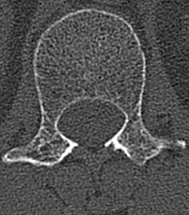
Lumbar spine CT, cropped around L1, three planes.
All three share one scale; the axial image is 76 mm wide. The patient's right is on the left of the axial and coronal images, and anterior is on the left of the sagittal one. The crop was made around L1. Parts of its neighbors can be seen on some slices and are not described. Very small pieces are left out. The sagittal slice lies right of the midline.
Image 1, axial, parts of L1: the vertebral body, both pedicles, both transverse processes, the left superior articular process and both laminae with the pars regions.
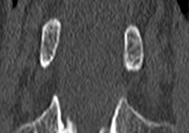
Image 2, coronal, parts of L1: both pedicles.
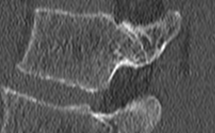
Image 3, sagittal, parts of L1: the vertebral body, the right pedicle, the right superior articular process and the right lamina and pars region.
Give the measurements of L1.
On image 1 the right pedicle is about 8 mm wide and the left pedicle about 7 mm. The interpedicular distance on image 1 is about 26 mm.